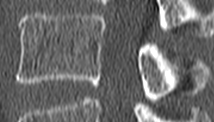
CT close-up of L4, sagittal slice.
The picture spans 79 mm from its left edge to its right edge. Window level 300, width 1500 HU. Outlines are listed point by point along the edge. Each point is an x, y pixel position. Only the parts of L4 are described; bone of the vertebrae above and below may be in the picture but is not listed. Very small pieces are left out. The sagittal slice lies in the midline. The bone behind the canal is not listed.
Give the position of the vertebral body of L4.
Outline 95,12 107,18 99,86 77,80 50,80 35,86 15,82 20,59 17,21 22,15.
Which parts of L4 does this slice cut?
The vertebral body.
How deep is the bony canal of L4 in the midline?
The bony canal measures about 14 mm from front to back in the midline.